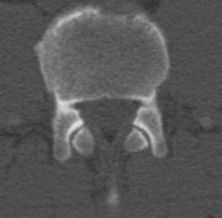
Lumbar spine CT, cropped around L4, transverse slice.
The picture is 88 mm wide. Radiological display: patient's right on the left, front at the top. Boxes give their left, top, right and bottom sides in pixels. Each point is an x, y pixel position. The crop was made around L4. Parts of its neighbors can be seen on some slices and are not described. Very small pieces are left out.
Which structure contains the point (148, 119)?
The left superior articular process of L4.
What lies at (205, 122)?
The left transverse process of L4.
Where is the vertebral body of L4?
Box left=33, top=3, right=171, bottom=104.
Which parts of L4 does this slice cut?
The vertebral body, both pedicles, both transverse processes and both superior articular processes.